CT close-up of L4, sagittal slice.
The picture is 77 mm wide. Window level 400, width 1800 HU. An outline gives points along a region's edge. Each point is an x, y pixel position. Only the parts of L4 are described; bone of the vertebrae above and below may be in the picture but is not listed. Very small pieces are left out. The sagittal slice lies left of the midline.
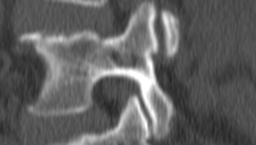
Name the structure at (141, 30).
The left superior articular process of L4.
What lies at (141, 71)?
The left lamina and pars region of L4.
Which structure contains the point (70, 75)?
The vertebral body of L4.
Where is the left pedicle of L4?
Outline 124,32 130,46 127,77 105,76 98,79 94,56 101,42 105,36.